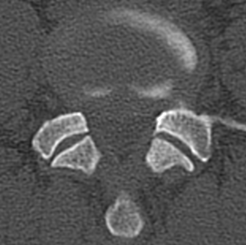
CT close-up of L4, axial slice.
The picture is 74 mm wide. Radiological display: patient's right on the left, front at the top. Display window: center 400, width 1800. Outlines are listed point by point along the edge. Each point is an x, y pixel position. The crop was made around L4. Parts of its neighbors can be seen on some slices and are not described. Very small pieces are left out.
The vertebral body of L4 is at outline 118,7 149,10 165,18 171,18 196,49 195,67 190,72 183,69 151,34 126,24 104,23 101,16 108,10.
The right lamina of L4 is at outline 94,146 101,153 101,160 94,174 87,176 77,169.
Left lamina of L4: outline 151,144 174,167 162,175 151,172 146,165 145,154.
Right inferior articular process of L4: outline 88,134 96,145 81,166 77,170 50,166 57,153.
Position of the left inferior articular process of L4: outline 154,137 166,138 185,153 193,161 194,171 188,172 181,167 173,166 152,144.
Position of the spinous process of L4: outline 121,191 132,197 145,218 145,226 134,238 116,237 105,223 106,211.
Of L4, the slice shows the vertebral body, both laminae, both inferior articular processes and the spinous process.